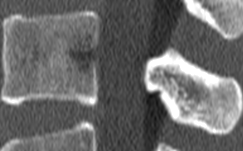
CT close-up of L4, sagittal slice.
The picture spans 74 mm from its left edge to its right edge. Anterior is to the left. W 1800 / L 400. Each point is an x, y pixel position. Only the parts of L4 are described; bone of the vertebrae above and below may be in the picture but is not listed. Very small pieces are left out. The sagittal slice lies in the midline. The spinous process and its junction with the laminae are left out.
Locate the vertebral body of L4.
(39, 58).
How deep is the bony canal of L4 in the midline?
Midline anteroposterior diameter of the bony canal: about 14 mm.